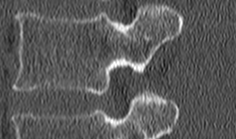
CT of the L2 vertebra, sagittal slice.
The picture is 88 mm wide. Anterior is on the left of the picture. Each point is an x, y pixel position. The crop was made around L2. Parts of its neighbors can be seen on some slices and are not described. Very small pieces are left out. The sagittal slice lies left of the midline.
Findings: Of L2, the slice shows the vertebral body, the left pedicle, the left superior articular process and the left lamina and pars region.
The vertebral body of L2 is at (75, 54).
Left pedicle of L2: (120, 50).
Position of the left superior articular process of L2: (158, 23).
Left lamina and pars region of L2: (141, 52).